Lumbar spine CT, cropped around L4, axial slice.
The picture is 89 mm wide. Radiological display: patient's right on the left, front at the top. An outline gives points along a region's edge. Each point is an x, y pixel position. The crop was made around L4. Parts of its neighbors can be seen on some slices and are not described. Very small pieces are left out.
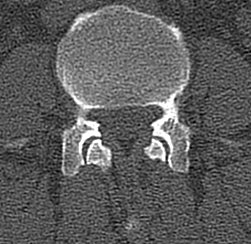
{"vertebral body of L4": "outline 111,4 147,11 182,29 191,64 182,97 159,107 94,109 65,93 55,68 59,41 76,15", "right pedicle of L4": "outline 77,104 94,108 84,118 85,119 83,118 78,120 74,116 75,110 77,108", "left pedicle of L4": "outline 177,99 180,103 179,120 161,118 163,112 159,105", "right transverse process of L4": "outline 20,138 29,138 30,141 18,150 9,150 5,147 6,143", "right superior articular process of L4": "outline 79,119 97,121 102,135 85,143 84,164 76,175 67,177 61,172 63,134", "left superior articular process of L4": "outline 159,118 175,119 189,137 191,166 187,173 175,173 169,168 168,147 161,138 152,134 150,125"}
Parts of L4 on this slice: the vertebral body, both pedicles, the right transverse process and both superior articular processes.